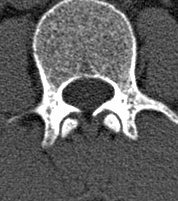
CT close-up of L2, 6 transverse slices.
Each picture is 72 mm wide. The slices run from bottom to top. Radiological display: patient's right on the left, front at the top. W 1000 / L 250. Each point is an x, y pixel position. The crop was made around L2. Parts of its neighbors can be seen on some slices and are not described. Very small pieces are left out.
Image 1, axial, parts of L2: right inferior articular process of L2 at (69, 124); left inferior articular process of L2 at (111, 120).
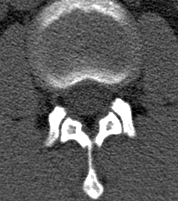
Image 2, axial, parts of L2: right lamina of L2 at (75, 132); left lamina of L2 at (104, 131); right inferior articular process of L2 at (66, 123); left inferior articular process of L2 at (114, 122); spinous process of L2 at (92, 187).
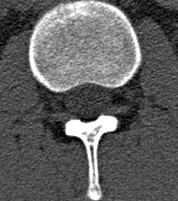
Image 3, axial, parts of L2: vertebral body of L2 at (82, 42); right lamina of L2 at (77, 128); left lamina of L2 at (103, 124); spinous process of L2 at (94, 191).
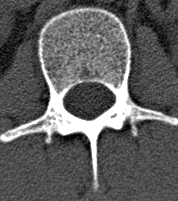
Image 4, axial, parts of L2: vertebral body of L2 at (85, 44); right pedicle of L2 at (56, 98); left pedicle of L2 at (121, 92); right transverse process of L2 at (24, 129); left transverse process of L2 at (154, 115); right lamina and pars region of L2 at (61, 121); left lamina and pars region of L2 at (115, 117); spinous process of L2 at (93, 145).
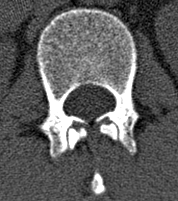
Image 5, axial, parts of L2: vertebral body of L2 at (79, 47); right pedicle of L2 at (55, 102); left pedicle of L2 at (123, 97); right superior articular process of L2 at (56, 129); left superior articular process of L2 at (125, 128); right lamina and pars region of L2 at (51, 112); left lamina and pars region of L2 at (130, 111).
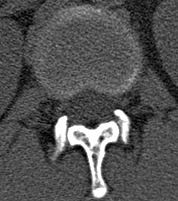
Image 6, axial, parts of L2: vertebral body of L2 at (105, 85); right superior articular process of L2 at (60, 127); left superior articular process of L2 at (123, 119).
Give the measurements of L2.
Summary: On image 5 the right pedicle is about 6 mm wide and the left pedicle about 7 mm. The interpedicular distance on image 5 is about 19 mm. Midline anteroposterior diameter of the bony canal: about 15 mm.